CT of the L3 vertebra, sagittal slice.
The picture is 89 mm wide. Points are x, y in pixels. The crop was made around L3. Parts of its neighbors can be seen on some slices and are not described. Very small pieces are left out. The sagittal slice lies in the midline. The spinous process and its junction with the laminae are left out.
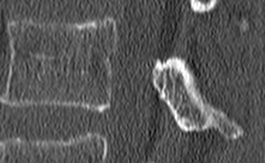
- The slice cuts L3 through the vertebral body.
- Body height: about 30 mm anterior, 28 mm central, 32 mm posterior.
- Midline anteroposterior diameter of the bony canal: about 13 mm.
The vertebral body of L3 is at (49, 64).